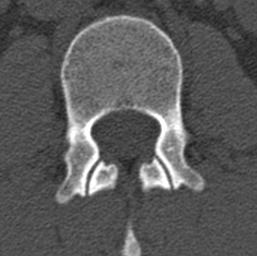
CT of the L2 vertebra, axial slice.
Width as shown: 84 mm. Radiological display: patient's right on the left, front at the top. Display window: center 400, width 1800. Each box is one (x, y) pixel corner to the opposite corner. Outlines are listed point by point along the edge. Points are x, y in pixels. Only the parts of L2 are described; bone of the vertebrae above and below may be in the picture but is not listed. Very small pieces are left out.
- Parts of L2 on this slice: the vertebral body, both pedicles, both superior articular processes and both laminae with the pars regions.
- On this slice the right pedicle is about 8 mm wide and the left pedicle about 8 mm.
- On this slice the pedicles lie about 22 mm apart.
Vertebral body of L2: box (60, 13) to (185, 123).
Right pedicle of L2: box (66, 118) to (95, 138).
Position of the left pedicle of L2: box (154, 111) to (185, 132).
Right superior articular process of L2: box (54, 138) to (101, 205).
Position of the left superior articular process of L2: box (154, 132) to (206, 194).
The right lamina and pars region of L2 is at outline 85,135 93,137 85,141 70,155 67,165 63,159 67,147 66,138.
Left lamina and pars region of L2: outline 160,130 170,130 172,132 182,132 185,130 189,137 185,151 182,152 175,140 169,134.